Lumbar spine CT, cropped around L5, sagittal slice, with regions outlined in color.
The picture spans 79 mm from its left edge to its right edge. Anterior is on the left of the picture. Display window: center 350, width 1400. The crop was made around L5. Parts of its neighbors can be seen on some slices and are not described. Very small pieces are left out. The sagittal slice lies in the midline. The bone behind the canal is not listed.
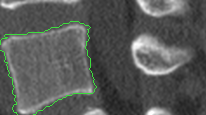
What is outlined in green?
The vertebral body of L5.